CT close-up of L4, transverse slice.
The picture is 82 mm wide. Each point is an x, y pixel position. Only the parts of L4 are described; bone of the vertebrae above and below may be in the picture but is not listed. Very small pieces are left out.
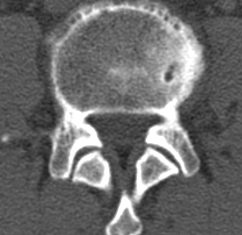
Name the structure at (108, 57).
The vertebral body of L4.
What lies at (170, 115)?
The left pedicle of L4.
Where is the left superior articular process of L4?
(171, 139).
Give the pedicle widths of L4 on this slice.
Widths on this slice: right pedicle about 10 mm, left pedicle about 6 mm.